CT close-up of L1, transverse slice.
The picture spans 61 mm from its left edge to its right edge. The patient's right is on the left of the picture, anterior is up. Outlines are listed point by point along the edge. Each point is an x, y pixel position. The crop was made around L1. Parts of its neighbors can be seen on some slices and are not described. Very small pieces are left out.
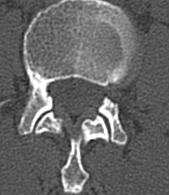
Parts of L1 on this slice: both laminae, both inferior articular processes and the spinous process.
The right lamina of L1 is at outline 57,118 63,119 62,133 53,134 51,132.
Position of the left lamina of L1: outline 86,119 91,120 99,138 80,146 82,125.
Position of the right inferior articular process of L1: outline 51,110 58,118 52,131 36,134 40,119.
The left inferior articular process of L1 is at outline 96,115 101,116 107,124 107,141 99,138 93,129 91,120.
Position of the spinous process of L1: outline 70,144 81,146 82,161 89,174 88,182 79,194 65,193 61,183 60,171 66,162.